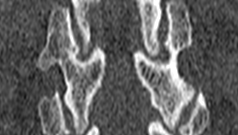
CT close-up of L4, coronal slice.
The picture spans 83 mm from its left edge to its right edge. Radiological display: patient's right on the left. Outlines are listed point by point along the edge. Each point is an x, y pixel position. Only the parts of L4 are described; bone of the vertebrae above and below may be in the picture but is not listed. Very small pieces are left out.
{"right superior articular process of L4": "outline 54,5 70,8 72,25 81,47 80,56 75,59 59,59 47,44 47,23", "left superior articular process of L4": "outline 170,0 184,2 190,12 193,29 192,45 178,57 169,56 164,48 167,33 165,6", "right lamina and pars region of L4": "outline 47,39 52,53 60,59 74,59 75,56 85,58 94,48 105,50 108,62 106,77 92,107 82,94 65,90 62,73 57,67 47,72 35,68 35,61", "left lamina and pars region of L4": "outline 135,50 158,56 163,61 168,56 177,56 178,69 185,82 178,82 166,94 159,96 151,105 147,92 134,73 132,55", "right inferior articular process of L4": "outline 65,90 83,94 91,105 91,116 83,134 74,131 71,116 64,105", "left inferior articular process of L4": "outline 177,82 192,85 196,90 196,97 194,102 184,111 180,121 180,129 170,133 152,106 158,96 165,94"}
Parts of L4 on this slice: both superior articular processes, both laminae with the pars regions and both inferior articular processes.